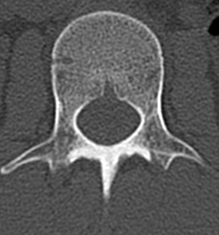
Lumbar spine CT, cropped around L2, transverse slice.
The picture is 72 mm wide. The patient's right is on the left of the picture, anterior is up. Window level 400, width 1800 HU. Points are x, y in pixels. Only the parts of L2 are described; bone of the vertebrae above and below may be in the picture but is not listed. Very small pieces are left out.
Findings: Parts of L2 on this slice: the vertebral body, both pedicles, both transverse processes, both laminae with the pars regions and the spinous process. Widths on this slice: right pedicle about 8 mm, left pedicle about 8 mm. On this slice the pedicles lie about 20 mm apart.
Vertebral body of L2: (106, 55).
The right pedicle of L2 is at (64, 121).
Left pedicle of L2: (152, 120).
The right transverse process of L2 is at (37, 152).
Position of the left transverse process of L2: (182, 149).
Position of the right lamina and pars region of L2: (61, 149).
Position of the left lamina and pars region of L2: (150, 146).
Spinous process of L2: (107, 175).